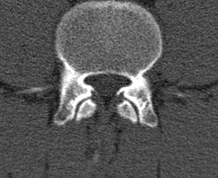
CT of the L3 vertebra, 5 transverse slices.
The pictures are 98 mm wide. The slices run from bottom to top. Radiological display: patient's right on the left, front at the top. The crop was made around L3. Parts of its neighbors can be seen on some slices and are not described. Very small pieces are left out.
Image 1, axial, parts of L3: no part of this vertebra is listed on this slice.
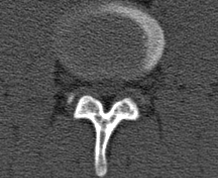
Image 2, axial, parts of L3: the vertebral body, both laminae, both inferior articular processes and the spinous process.
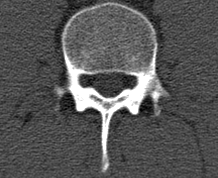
Image 3, axial, parts of L3: the vertebral body, both pedicles, both laminae with the pars regions and the spinous process.
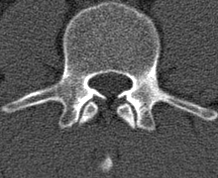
Image 4, axial, parts of L3: the vertebral body, both pedicles, both transverse processes, both superior articular processes and both laminae with the pars regions.
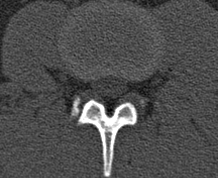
Image 5, axial, parts of L3: the right superior articular process.
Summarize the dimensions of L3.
- On image 4 the right pedicle is about 12 mm wide and the left pedicle about 12 mm.
- The interpedicular distance on image 4 is about 18 mm.
- The vertebral body measures about 42 mm across at its waist and 32 mm from front to back.